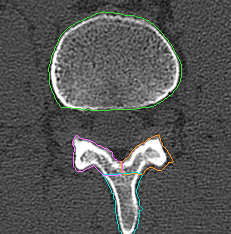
CT close-up of L4, axial slice, with outlines drawn in.
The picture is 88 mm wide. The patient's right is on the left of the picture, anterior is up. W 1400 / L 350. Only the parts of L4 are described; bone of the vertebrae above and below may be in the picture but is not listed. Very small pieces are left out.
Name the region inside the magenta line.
The right lamina of L4.
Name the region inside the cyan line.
The spinous process of L4.
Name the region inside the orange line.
The left lamina of L4.
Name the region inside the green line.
The vertebral body of L4.